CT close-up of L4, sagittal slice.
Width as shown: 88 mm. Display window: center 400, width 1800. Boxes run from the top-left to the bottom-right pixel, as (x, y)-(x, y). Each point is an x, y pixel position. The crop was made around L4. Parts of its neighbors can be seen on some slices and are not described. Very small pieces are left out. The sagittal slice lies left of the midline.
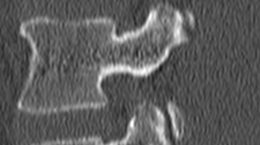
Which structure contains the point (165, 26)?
The left superior articular process of L4.
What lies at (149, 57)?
The left lamina and pars region of L4.
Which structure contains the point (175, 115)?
The left inferior articular process of L4.
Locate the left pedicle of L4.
Box (112, 29)-(135, 76).